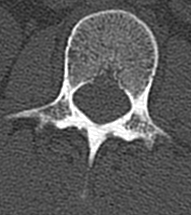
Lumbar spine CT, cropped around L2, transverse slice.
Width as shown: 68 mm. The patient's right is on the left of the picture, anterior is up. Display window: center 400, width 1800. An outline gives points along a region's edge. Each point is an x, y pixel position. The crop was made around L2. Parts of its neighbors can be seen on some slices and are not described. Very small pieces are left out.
Of L2, the slice shows the vertebral body, both pedicles, the right transverse process, both laminae with the pars regions and the spinous process. Widths on this slice: right pedicle about 6 mm, left pedicle about 6 mm. The interpedicular distance on this slice is about 19 mm.
Vertebral body of L2: outline (106, 8) (135, 12) (156, 34) (161, 60) (149, 97) (127, 97) (103, 81) (78, 90) (62, 83) (70, 28).
Right pedicle of L2: outline (62, 83) (77, 88) (74, 95) (75, 105) (52, 103).
Left pedicle of L2: outline (146, 94) (149, 96) (148, 110) (150, 117) (126, 114) (131, 106) (128, 95).
Position of the right transverse process of L2: outline (34, 107) (41, 107) (38, 115) (39, 118) (15, 118) (13, 120) (7, 120) (5, 117) (12, 113) (32, 109).
Position of the right lamina and pars region of L2: outline (50, 103) (76, 105) (97, 123) (94, 142) (88, 142) (85, 134) (74, 127) (59, 130) (48, 124) (37, 130) (39, 111) (41, 107).
The left lamina and pars region of L2 is at outline (125, 114) (150, 117) (160, 127) (151, 149) (142, 139) (125, 142) (111, 136) (103, 143) (93, 143) (97, 124) (108, 123).
The spinous process of L2 is at outline (89, 142) (102, 143) (95, 157) (94, 163) (90, 166).